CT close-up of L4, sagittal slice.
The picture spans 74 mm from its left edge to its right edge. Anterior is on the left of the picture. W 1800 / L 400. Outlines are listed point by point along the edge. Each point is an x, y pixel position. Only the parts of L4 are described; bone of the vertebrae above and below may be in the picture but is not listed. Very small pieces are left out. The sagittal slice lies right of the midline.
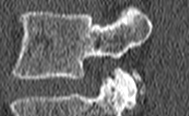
- Parts of L4 on this slice: the vertebral body, the right pedicle, the right superior articular process and the right lamina and pars region.
The vertebral body of L4 is at outline 23,12 92,15 84,79 14,79.
The right pedicle of L4 is at outline 95,23 108,25 107,55 103,58 86,58 87,38.
Right superior articular process of L4: outline 131,4 148,14 153,24 151,37 135,48 121,40 111,24 121,9.
Right lamina and pars region of L4: outline 108,25 112,25 122,40 132,45 128,53 116,60 106,56.